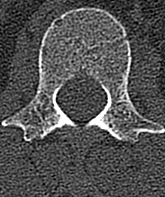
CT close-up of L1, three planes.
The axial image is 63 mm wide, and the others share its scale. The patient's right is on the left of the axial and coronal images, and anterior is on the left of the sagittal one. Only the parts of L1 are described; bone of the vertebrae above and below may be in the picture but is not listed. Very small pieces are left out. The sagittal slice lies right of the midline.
Image 1, axial, parts of L1: the vertebral body, both pedicles, both transverse processes, both superior articular processes and both laminae with the pars regions.
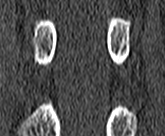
Image 2, coronal, parts of L1: both pedicles.
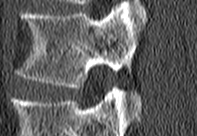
Image 3, sagittal, parts of L1: the vertebral body, the right pedicle, the right superior articular process, the right lamina and pars region and the right inferior articular process.
Widths on image 1: right pedicle about 8 mm, left pedicle about 8 mm. The interpedicular distance on image 1 is about 19 mm.